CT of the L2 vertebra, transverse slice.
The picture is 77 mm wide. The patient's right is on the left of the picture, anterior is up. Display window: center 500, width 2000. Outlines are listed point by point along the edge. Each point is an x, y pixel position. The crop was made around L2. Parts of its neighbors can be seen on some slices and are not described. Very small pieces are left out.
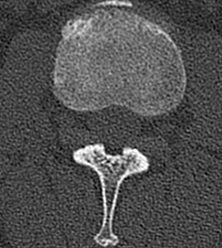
Parts of L2 on this slice: the vertebral body, both laminae and the spinous process.
{"vertebral body of L2": "outline 107,0 131,1 135,10 165,20 181,48 188,83 184,99 167,114 141,117 117,108 77,113 55,98 52,56 62,26", "right lamina of L2": "outline 95,143 103,144 106,151 112,155 111,176 97,175 73,160 73,150", "left lamina of L2": "outline 125,147 137,148 148,156 149,169 125,179 111,176 112,155 119,154", "spinous process of L2": "outline 98,175 124,179 120,188 113,221 114,231 120,242 114,247 101,247 93,241 100,228 102,218"}